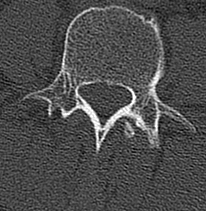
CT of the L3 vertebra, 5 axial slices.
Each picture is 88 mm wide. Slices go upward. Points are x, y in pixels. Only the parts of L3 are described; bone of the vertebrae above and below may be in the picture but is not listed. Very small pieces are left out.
Image 1, axial, parts of L3: left inferior articular process of L3 at (129, 131).
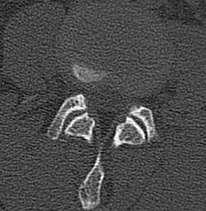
Image 2, axial, parts of L3: right lamina of L3 at (86, 132); left lamina of L3 at (122, 136); right inferior articular process of L3 at (72, 128); left inferior articular process of L3 at (137, 132); spinous process of L3 at (89, 191).
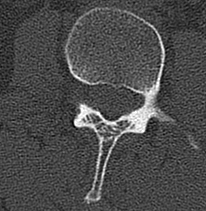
Image 3, axial, parts of L3: vertebral body of L3 at (108, 45); left pedicle of L3 at (150, 99); right lamina of L3 at (86, 116); left lamina and pars region of L3 at (136, 121); spinous process of L3 at (95, 193).
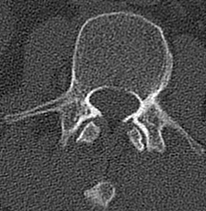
Image 4, axial, parts of L3: vertebral body of L3 at (124, 51); right pedicle of L3 at (74, 94); left pedicle of L3 at (151, 102); right transverse process of L3 at (52, 106); left transverse process of L3 at (170, 121); right superior articular process of L3 at (70, 128); left superior articular process of L3 at (142, 119); right lamina and pars region of L3 at (68, 110); left lamina and pars region of L3 at (159, 120).
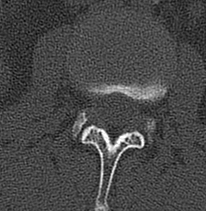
Image 5, axial, parts of L3: right superior articular process of L3 at (82, 118); left superior articular process of L3 at (150, 125).
- Widths on image 4: right pedicle about 11 mm, left pedicle about 9 mm.
- On image 4 the pedicles lie about 20 mm apart.
- The bony canal measures about 14 mm from front to back in the midline.